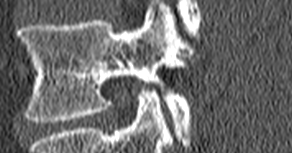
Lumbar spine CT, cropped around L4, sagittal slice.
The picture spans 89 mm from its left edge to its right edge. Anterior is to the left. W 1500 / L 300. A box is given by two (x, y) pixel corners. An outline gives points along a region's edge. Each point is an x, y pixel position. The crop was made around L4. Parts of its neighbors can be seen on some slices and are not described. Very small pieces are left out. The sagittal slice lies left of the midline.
The slice cuts L4 through the vertebral body, the left pedicle, the left superior articular process, the left lamina and pars region and the left inferior articular process.
Position of the vertebral body of L4: box (14, 18)-(118, 123).
Position of the left pedicle of L4: box (105, 28)-(139, 78).
The left superior articular process of L4 is at box (138, 0)-(201, 57).
Position of the left lamina and pars region of L4: outline (138, 34) (144, 48) (149, 52) (173, 52) (178, 57) (195, 57) (188, 68) (168, 69) (159, 75) (161, 81) (184, 94) (192, 105) (192, 112) (176, 102) (179, 98) (177, 95) (168, 94) (166, 89) (154, 84) (138, 81).
Position of the left inferior articular process of L4: box (162, 93)-(192, 149).